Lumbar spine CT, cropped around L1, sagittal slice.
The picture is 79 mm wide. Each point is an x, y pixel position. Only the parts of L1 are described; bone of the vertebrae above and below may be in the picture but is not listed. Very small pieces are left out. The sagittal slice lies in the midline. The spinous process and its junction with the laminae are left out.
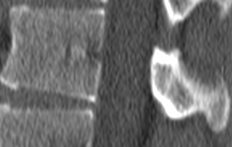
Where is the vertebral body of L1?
(58, 51).
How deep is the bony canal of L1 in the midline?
Midline anteroposterior diameter of the bony canal: about 16 mm.